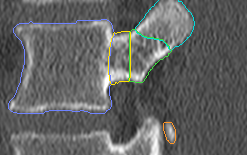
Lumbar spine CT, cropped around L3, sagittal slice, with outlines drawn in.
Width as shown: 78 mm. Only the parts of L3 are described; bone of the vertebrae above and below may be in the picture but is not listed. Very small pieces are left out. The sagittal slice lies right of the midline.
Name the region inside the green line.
The right lamina and pars region of L3.
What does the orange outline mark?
The right inferior articular process of L3.
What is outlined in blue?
The vertebral body of L3.
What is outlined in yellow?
The right pedicle of L3.
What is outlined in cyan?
The right superior articular process of L3.